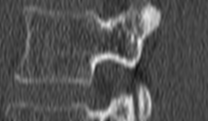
CT close-up of L2, sagittal slice.
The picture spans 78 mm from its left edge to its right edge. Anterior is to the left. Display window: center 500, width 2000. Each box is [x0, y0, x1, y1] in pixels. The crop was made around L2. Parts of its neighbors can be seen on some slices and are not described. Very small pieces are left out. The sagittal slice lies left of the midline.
Findings: Parts of L2 on this slice: the vertebral body, the left pedicle, the left superior articular process, the left lamina and pars region and the left inferior articular process.
Position of the vertebral body of L2: box [13, 6, 102, 87].
Left pedicle of L2: box [96, 18, 117, 63].
The left superior articular process of L2 is at box [118, 0, 162, 40].
The left lamina and pars region of L2 is at box [116, 18, 144, 69].
The left inferior articular process of L2 is at box [136, 86, 153, 120].